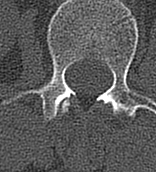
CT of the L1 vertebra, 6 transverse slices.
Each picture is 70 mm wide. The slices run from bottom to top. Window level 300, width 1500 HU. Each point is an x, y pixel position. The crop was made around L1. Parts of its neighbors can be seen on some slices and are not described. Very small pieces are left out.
Image 1, axial, parts of L1: right inferior articular process of L1 at (64, 107).
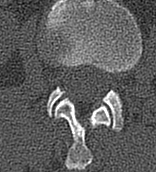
Image 2, axial, parts of L1: right lamina of L1 at (69, 114); left lamina of L1 at (96, 119); right inferior articular process of L1 at (62, 105); left inferior articular process of L1 at (104, 110); spinous process of L1 at (79, 156).
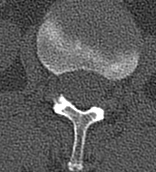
Image 3, axial, parts of L1: vertebral body of L1 at (57, 52); right lamina of L1 at (63, 107); left lamina of L1 at (95, 114); spinous process of L1 at (79, 131).
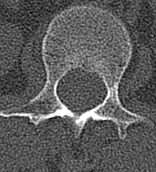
Image 4, axial, parts of L1: vertebral body of L1 at (91, 38); right pedicle of L1 at (50, 85); left pedicle of L1 at (112, 92); right transverse process of L1 at (24, 110); left transverse process of L1 at (132, 117); right superior articular process of L1 at (43, 119); left superior articular process of L1 at (121, 133); right lamina and pars region of L1 at (48, 106); left lamina and pars region of L1 at (109, 110); spinous process of L1 at (78, 127).
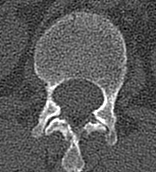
Image 5, axial, parts of L1: vertebral body of L1 at (84, 46); right pedicle of L1 at (49, 90); left pedicle of L1 at (111, 94); right superior articular process of L1 at (50, 109); left superior articular process of L1 at (104, 113); left lamina and pars region of L1 at (112, 104).
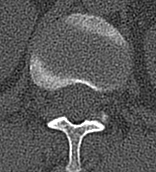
Image 6, axial, parts of L1: vertebral body of L1 at (95, 24).
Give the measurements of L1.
Midline anteroposterior diameter of the bony canal: about 18 mm.